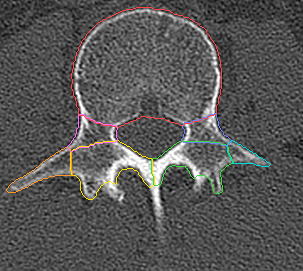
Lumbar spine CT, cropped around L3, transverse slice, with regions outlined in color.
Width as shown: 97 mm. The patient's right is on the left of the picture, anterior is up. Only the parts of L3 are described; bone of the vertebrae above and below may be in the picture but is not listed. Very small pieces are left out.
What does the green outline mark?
The left lamina and pars region of L3.
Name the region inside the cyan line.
The left transverse process of L3.
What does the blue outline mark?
The left pedicle of L3.
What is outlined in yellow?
The right lamina and pars region of L3.
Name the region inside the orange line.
The right transverse process of L3.
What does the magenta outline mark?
The right pedicle of L3.
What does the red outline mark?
The vertebral body of L3.